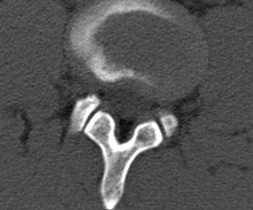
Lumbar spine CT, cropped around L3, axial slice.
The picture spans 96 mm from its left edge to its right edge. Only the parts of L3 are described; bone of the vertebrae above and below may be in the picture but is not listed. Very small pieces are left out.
- Of L3, the slice shows both laminae, both inferior articular processes and the spinous process.